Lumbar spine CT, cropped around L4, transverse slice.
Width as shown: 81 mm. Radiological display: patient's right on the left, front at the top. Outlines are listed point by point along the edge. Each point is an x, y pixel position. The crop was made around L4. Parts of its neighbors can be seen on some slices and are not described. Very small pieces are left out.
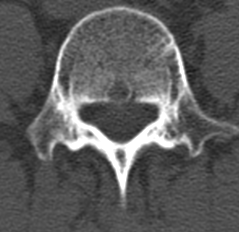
Parts of L4 on this slice: the vertebral body, both pedicles, the left transverse process, both laminae with the pars regions and the spinous process. Widths on this slice: right pedicle about 13 mm, left pedicle about 14 mm. The interpedicular distance on this slice is about 26 mm.
The vertebral body of L4 is at outline (113, 3) (155, 13) (176, 36) (189, 82) (170, 98) (155, 105) (87, 105) (50, 86) (68, 28).
The right pedicle of L4 is at outline (51, 86) (69, 97) (87, 103) (80, 111) (84, 123) (32, 123).
The left pedicle of L4 is at outline (188, 82) (198, 103) (208, 115) (206, 120) (203, 123) (183, 125) (150, 124) (158, 112) (153, 104) (169, 97).
Position of the left transverse process of L4: outline (207, 116) (236, 124) (238, 132) (226, 138) (210, 139) (204, 135) (202, 128).
Right lamina and pars region of L4: outline (85, 122) (96, 124) (109, 137) (121, 141) (123, 173) (115, 175) (105, 158) (91, 147) (86, 147) (80, 152) (70, 152) (63, 145) (59, 145) (54, 153) (53, 161) (47, 164) (39, 162) (34, 156) (30, 139) (35, 131) (35, 125).
The left lamina and pars region of L4 is at outline (199, 122) (203, 123) (204, 134) (210, 138) (200, 157) (192, 159) (182, 146) (166, 151) (153, 145) (137, 157) (129, 173) (123, 172) (121, 141) (130, 139) (146, 124) (182, 125).
The spinous process of L4 is at outline (124, 172) (129, 173) (125, 208) (120, 204) (120, 194) (115, 176) (117, 173).